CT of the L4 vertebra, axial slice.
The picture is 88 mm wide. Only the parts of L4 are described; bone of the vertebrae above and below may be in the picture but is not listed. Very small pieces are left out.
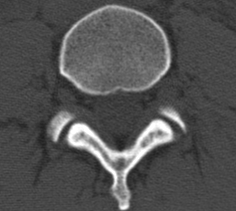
- The slice cuts L4 through the vertebral body, both laminae, both inferior articular processes and the spinous process.